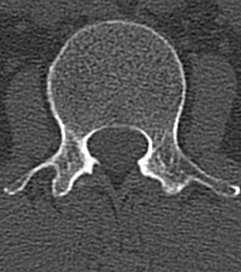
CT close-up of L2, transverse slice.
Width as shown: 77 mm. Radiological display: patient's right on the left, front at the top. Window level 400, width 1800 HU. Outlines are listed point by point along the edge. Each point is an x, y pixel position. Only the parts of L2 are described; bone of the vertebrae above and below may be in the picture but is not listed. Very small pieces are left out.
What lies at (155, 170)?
The left superior articular process of L2.
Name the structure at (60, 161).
The right lamina and pars region of L2.
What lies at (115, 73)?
The vertebral body of L2.
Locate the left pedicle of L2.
Outline (169, 131) (178, 133) (179, 145) (183, 153) (147, 149) (145, 135) (157, 135).
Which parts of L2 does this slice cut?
The vertebral body, both pedicles, both transverse processes, both superior articular processes and both laminae with the pars regions.
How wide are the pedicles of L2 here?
Widths on this slice: right pedicle about 9 mm, left pedicle about 10 mm.